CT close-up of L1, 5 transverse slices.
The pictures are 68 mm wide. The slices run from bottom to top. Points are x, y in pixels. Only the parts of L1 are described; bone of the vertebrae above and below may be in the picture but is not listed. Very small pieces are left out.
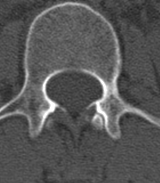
Image 1, axial, parts of L1: left inferior articular process of L1 at (97, 121).
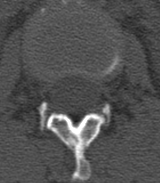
Image 2, axial, parts of L1: vertebral body of L1 at (115, 63); right lamina of L1 at (61, 125); left lamina of L1 at (90, 125); right inferior articular process of L1 at (46, 123); spinous process of L1 at (81, 172).
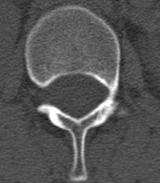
Image 3, axial, parts of L1: vertebral body of L1 at (69, 40); left pedicle of L1 at (113, 87); right lamina of L1 at (58, 118); left lamina and pars region of L1 at (99, 115); spinous process of L1 at (79, 173).
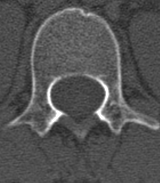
Image 4, axial, parts of L1: vertebral body of L1 at (72, 41); right pedicle of L1 at (40, 92); left pedicle of L1 at (112, 90); right transverse process of L1 at (19, 120); left transverse process of L1 at (149, 122); right superior articular process of L1 at (41, 132); left superior articular process of L1 at (117, 131); right lamina and pars region of L1 at (39, 114); left lamina and pars region of L1 at (114, 113).
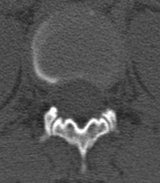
Image 5, axial, parts of L1: vertebral body of L1 at (45, 76); right superior articular process of L1 at (51, 114); left superior articular process of L1 at (109, 114).
Summary: Width of the left pedicle on image 4: about 8 mm. Midline anteroposterior diameter of the bony canal: about 18 mm. The vertebral body measures about 39 mm across at its waist and 29 mm from front to back.